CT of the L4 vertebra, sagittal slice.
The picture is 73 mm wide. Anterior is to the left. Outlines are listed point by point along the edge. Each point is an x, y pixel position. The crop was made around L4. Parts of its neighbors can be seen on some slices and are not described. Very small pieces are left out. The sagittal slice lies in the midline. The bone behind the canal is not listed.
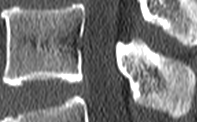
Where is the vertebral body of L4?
Outline (72, 4) (84, 4) (87, 10) (80, 42) (84, 80) (67, 83) (49, 77) (21, 86) (4, 85) (6, 29) (1, 10) (21, 7) (46, 12).
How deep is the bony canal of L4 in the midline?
Midline anteroposterior diameter of the bony canal: about 13 mm.